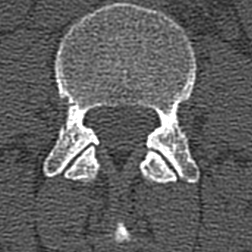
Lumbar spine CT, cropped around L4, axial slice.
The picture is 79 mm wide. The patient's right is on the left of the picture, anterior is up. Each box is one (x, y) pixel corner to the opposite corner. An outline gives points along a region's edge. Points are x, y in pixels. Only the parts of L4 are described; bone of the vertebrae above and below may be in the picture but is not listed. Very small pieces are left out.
{"vertebral body of L4": "box (54, 3) to (198, 110)", "right pedicle of L4": "box (63, 104) to (88, 126)", "left pedicle of L4": "box (153, 106) to (186, 135)", "right superior articular process of L4": "box (42, 126) to (100, 178)", "left superior articular process of L4": "box (147, 128) to (201, 184)", "right lamina and pars region of L4": "outline 63,125 78,125 79,126 82,126 81,128 77,128 69,132 57,144 54,147 54,144 58,136 58,133 60,131 60,129"}
Parts of L4 on this slice: the vertebral body, both pedicles, both superior articular processes and the right lamina and pars region. Width of the left pedicle on this slice: about 6 mm.